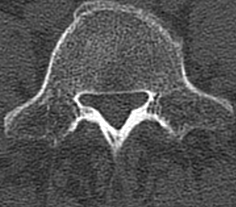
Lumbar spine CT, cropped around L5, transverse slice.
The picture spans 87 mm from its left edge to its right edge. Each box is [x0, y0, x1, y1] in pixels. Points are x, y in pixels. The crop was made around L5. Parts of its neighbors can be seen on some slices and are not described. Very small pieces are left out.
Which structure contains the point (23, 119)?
The right transverse process of L5.
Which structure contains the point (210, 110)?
The left transverse process of L5.
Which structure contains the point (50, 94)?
The right pedicle of L5.
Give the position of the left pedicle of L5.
Box [145, 76, 196, 104].